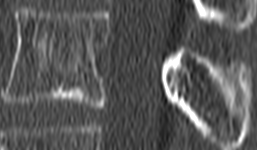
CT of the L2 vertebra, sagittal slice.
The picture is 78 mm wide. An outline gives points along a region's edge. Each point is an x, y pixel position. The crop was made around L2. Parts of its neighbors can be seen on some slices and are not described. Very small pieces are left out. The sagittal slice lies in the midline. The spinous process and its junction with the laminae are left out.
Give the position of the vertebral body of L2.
Outline 15,8 110,13 102,65 108,91 105,108 47,103 45,98 42,103 3,103 1,87 15,50.
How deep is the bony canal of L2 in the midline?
The bony canal measures about 18 mm from front to back in the midline.